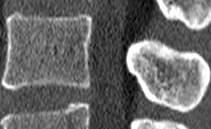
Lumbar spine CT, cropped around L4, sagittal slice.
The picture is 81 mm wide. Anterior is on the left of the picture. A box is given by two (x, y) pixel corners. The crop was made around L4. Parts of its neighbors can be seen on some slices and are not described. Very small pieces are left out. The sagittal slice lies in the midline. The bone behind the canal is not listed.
Vertebral body of L4: box (0, 12)-(95, 91).
- The slice cuts L4 through the vertebral body.
- Body height: about 30 mm anterior, 26 mm central, 29 mm posterior.
- Midline anteroposterior diameter of the bony canal: about 14 mm.